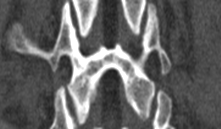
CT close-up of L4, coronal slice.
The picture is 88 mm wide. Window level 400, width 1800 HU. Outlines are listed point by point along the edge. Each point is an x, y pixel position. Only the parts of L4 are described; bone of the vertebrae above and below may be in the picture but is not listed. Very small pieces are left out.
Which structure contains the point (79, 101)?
The right inferior articular process of L4.
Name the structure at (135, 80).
The left lamina and pars region of L4.
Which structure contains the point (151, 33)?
The left superior articular process of L4.
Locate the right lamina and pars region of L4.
Outline 58,32 67,40 72,42 79,39 81,51 86,56 95,51 100,44 113,48 113,70 107,71 101,79 98,95 90,108 86,97 81,92 67,89 67,82 71,78 71,66 68,58 62,59 55,73 42,59 43,52 52,47.